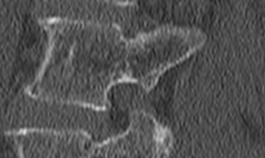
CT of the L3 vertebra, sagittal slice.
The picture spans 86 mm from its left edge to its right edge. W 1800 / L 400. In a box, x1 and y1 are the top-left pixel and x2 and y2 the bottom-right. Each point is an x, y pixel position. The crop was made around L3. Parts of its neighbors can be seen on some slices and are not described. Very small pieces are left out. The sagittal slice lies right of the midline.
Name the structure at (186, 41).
The right superior articular process of L3.
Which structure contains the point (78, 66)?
The vertebral body of L3.
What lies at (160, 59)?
The right lamina and pars region of L3.
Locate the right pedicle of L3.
Box x1=116 y1=31 x2=149 y2=86.